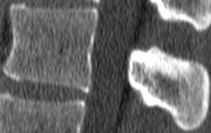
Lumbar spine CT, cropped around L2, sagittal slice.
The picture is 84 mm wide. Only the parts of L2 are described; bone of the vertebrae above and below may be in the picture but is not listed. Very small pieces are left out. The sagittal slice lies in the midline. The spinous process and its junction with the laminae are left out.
Findings: The slice cuts L2 through the vertebral body. The bony canal measures about 14 mm from front to back in the midline.